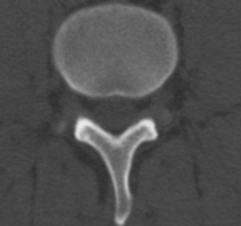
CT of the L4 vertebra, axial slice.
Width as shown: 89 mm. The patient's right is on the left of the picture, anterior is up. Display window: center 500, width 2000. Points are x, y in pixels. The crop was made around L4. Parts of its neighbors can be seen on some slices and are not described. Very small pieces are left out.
Parts of L4 on this slice: the vertebral body, both laminae and the spinous process.
Position of the vertebral body of L4: (116, 49).
Right lamina of L4: (87, 132).
The left lamina of L4 is at (144, 130).
Spinous process of L4: (119, 172).